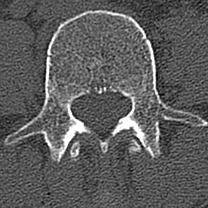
CT of the L4 vertebra, three planes.
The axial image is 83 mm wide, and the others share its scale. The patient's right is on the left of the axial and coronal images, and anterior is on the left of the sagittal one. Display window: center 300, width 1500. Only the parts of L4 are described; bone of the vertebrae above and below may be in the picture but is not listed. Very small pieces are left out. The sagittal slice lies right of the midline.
Image 1, axial, parts of L4: the vertebral body, both pedicles, both transverse processes, both superior articular processes, both laminae with the pars regions and the spinous process.
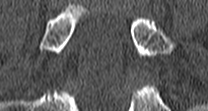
Image 2, coronal, parts of L4: the vertebral body, both pedicles and the left transverse process.
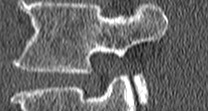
Image 3, sagittal, parts of L4: the vertebral body, the right pedicle, the right superior articular process, the right lamina and pars region and the right inferior articular process.
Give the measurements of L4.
Summary: Widths on image 1: right pedicle about 12 mm, left pedicle about 12 mm. On image 1 the pedicles lie about 23 mm apart.